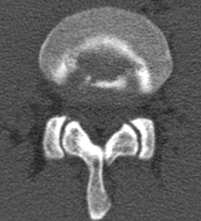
CT of the L4 vertebra, axial slice.
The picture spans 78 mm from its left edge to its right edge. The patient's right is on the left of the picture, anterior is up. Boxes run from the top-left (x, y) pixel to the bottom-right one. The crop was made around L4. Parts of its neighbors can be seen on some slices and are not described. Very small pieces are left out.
Of L4, the slice shows the vertebral body, both laminae, both inferior articular processes and the spinous process.
Vertebral body of L4: box (38, 6) to (174, 97).
The right lamina of L4 is at box (75, 123) to (101, 160).
Position of the left lamina of L4: box (99, 128) to (126, 160).
Right inferior articular process of L4: box (61, 121) to (78, 155).
Left inferior articular process of L4: box (122, 124) to (140, 156).
Position of the spinous process of L4: box (83, 159) to (113, 220).